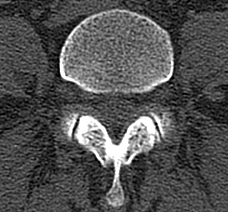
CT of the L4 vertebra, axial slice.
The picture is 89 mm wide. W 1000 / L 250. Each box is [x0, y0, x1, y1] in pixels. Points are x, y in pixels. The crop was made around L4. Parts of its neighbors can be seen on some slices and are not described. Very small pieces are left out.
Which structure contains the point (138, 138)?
The left lamina of L4.
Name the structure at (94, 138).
The right lamina of L4.
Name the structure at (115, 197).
The spinous process of L4.
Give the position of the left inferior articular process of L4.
Box [149, 119, 159, 143].